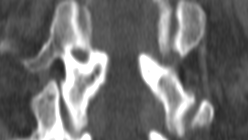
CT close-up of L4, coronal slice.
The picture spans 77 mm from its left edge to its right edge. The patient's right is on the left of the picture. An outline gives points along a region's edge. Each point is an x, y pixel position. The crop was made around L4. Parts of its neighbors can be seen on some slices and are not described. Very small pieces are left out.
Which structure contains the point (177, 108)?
The left inferior articular process of L4.
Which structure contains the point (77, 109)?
The right inferior articular process of L4.
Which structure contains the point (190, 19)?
The left superior articular process of L4.
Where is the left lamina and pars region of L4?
Outline (140, 52) (154, 55) (167, 65) (174, 65) (185, 90) (158, 104) (138, 73) (137, 58).